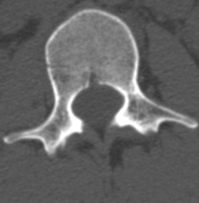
CT close-up of L2, three planes.
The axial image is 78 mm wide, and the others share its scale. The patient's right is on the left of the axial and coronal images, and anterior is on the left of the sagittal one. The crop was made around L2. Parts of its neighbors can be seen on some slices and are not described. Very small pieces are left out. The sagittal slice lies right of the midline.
Image 1, axial, parts of L2: the vertebral body, both pedicles, both transverse processes, the right superior articular process and both laminae with the pars regions.
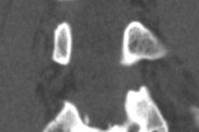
Image 2, coronal, parts of L2: the right pedicle, the left transverse process and the left lamina and pars region.
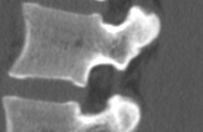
Image 3, sagittal, parts of L2: the vertebral body, the right pedicle, the right superior articular process and the right lamina and pars region.
On image 1 the right pedicle is about 7 mm wide and the left pedicle about 8 mm. On image 1 the pedicles lie about 20 mm apart.